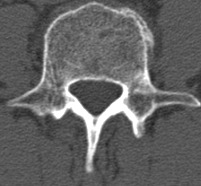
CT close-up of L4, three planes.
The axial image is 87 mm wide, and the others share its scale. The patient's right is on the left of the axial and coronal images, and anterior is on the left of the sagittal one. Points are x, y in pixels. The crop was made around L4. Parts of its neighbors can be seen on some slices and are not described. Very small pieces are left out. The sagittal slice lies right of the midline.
Image 1, axial, parts of L4: vertebral body of L4 at (93, 41); right pedicle of L4 at (50, 84); left pedicle of L4 at (142, 85); right transverse process of L4 at (28, 99); left transverse process of L4 at (162, 98); left superior articular process of L4 at (138, 126); right lamina and pars region of L4 at (57, 105); left lamina and pars region of L4 at (143, 107); spinous process of L4 at (92, 139).
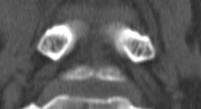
Image 2, coronal, parts of L4: vertebral body of L4 at (106, 72); right pedicle of L4 at (57, 41); left pedicle of L4 at (137, 47).
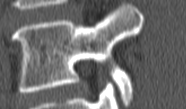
Image 3, sagittal, parts of L4: vertebral body of L4 at (47, 61); right pedicle of L4 at (83, 41); right superior articular process of L4 at (126, 21); right lamina and pars region of L4 at (104, 43); right inferior articular process of L4 at (125, 87).
Widths on image 1: right pedicle about 13 mm, left pedicle about 13 mm. On image 1 the pedicles lie about 22 mm apart. The bony canal measures about 15 mm from front to back in the midline.